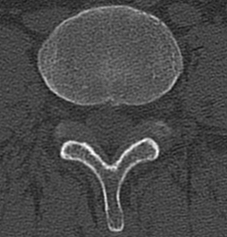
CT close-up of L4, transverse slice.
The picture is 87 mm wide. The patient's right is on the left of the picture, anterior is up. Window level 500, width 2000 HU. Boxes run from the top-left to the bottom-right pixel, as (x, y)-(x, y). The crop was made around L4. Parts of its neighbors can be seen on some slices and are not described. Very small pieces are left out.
Of L4, the slice shows the vertebral body, both laminae and the spinous process.
The vertebral body of L4 is at box (37, 5)-(183, 106).
Position of the right lamina of L4: box (57, 140)-(114, 186).
Left lamina of L4: box (113, 138)-(163, 186).
Spinous process of L4: box (100, 186)-(125, 231).